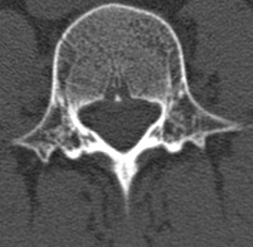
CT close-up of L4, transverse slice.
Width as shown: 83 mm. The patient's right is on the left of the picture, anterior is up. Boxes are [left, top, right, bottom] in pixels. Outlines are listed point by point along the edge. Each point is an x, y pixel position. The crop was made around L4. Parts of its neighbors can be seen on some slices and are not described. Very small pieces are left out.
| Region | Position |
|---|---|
| vertebral body of L4 | box [50, 3, 189, 105] |
| right pedicle of L4 | box [36, 88, 94, 131] |
| left pedicle of L4 | box [154, 86, 203, 124] |
| right transverse process of L4 | box [10, 126, 40, 149] |
| left transverse process of L4 | box [200, 109, 252, 137] |
| right lamina and pars region of L4 | outline 46,130 95,131 113,146 124,150 125,186 118,184 110,170 112,164 102,154 84,154 71,161 58,149 47,164 41,163 31,148 39,140 40,131 |
| left lamina and pars region of L4 | outline 193,119 200,119 203,123 206,147 198,149 191,143 186,143 178,154 169,154 163,148 145,152 139,159 139,172 133,184 126,188 124,150 127,150 150,124 |
| spinous process of L4 | box [121, 186, 130, 213] |
Parts of L4 on this slice: the vertebral body, both pedicles, both transverse processes, both laminae with the pars regions and the spinous process. On this slice the right pedicle is about 11 mm wide and the left pedicle about 12 mm. On this slice the pedicles lie about 25 mm apart.